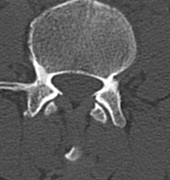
CT of the L2 vertebra, 6 axial slices.
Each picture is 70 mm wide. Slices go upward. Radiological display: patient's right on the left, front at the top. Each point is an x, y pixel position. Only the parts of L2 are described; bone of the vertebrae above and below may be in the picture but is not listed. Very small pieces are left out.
Image 1, axial, parts of L2: right inferior articular process of L2 at (51, 108); left inferior articular process of L2 at (98, 114); spinous process of L2 at (74, 154).
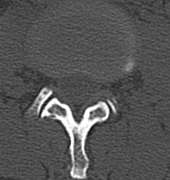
Image 2, axial, parts of L2: right lamina of L2 at (63, 114); left lamina of L2 at (91, 116); right inferior articular process of L2 at (50, 107); left inferior articular process of L2 at (103, 109); spinous process of L2 at (79, 160).
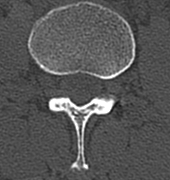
Image 3, axial, parts of L2: vertebral body of L2 at (85, 37); right lamina of L2 at (62, 104); left lamina of L2 at (100, 106); spinous process of L2 at (80, 163).
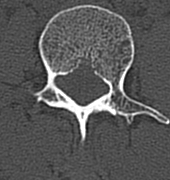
Image 4, axial, parts of L2: vertebral body of L2 at (87, 37); right pedicle of L2 at (50, 84); left pedicle of L2 at (116, 86); left transverse process of L2 at (139, 108); right lamina and pars region of L2 at (58, 99); left lamina and pars region of L2 at (117, 106); spinous process of L2 at (82, 127).
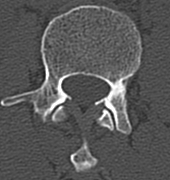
Image 5, axial, parts of L2: vertebral body of L2 at (94, 40); right pedicle of L2 at (51, 81); left pedicle of L2 at (120, 88); right transverse process of L2 at (29, 96); right superior articular process of L2 at (56, 99); left superior articular process of L2 at (113, 102); right lamina and pars region of L2 at (43, 95).
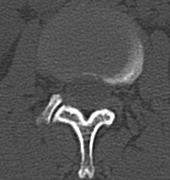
Image 6, axial, parts of L2: right superior articular process of L2 at (55, 100).
On image 5 the right pedicle is about 8 mm wide. The body is about 40 mm wide and 28 mm deep at mid-height.